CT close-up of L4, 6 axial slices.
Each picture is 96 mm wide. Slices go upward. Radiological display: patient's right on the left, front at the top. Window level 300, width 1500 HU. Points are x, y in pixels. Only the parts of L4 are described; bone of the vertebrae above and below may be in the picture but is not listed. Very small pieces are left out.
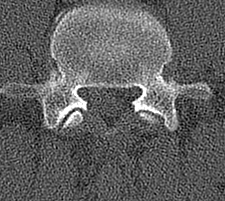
Image 1, axial, parts of L4: right inferior articular process of L4 at (75, 119); left inferior articular process of L4 at (145, 116).
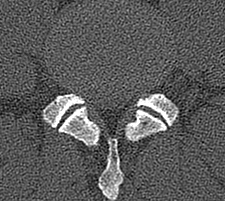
Image 2, axial, parts of L4: right lamina of L4 at (89, 132); left lamina of L4 at (134, 131); right inferior articular process of L4 at (72, 123); left inferior articular process of L4 at (152, 124); spinous process of L4 at (112, 177).
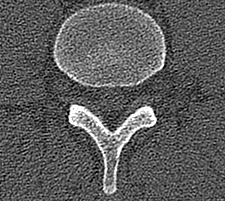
Image 3, axial, parts of L4: vertebral body of L4 at (107, 45); right lamina of L4 at (80, 117); left lamina of L4 at (144, 117); spinous process of L4 at (111, 151).
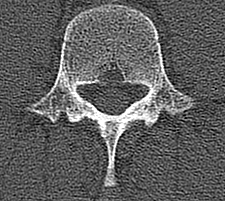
Image 4, axial, parts of L4: vertebral body of L4 at (113, 43); right pedicle of L4 at (62, 88); left pedicle of L4 at (163, 88); right transverse process of L4 at (41, 106); left transverse process of L4 at (183, 103); right lamina and pars region of L4 at (75, 110); left lamina and pars region of L4 at (148, 111); spinous process of L4 at (111, 143).
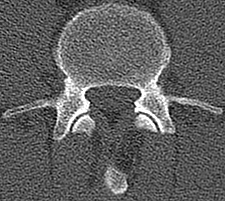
Image 5, axial, parts of L4: vertebral body of L4 at (111, 44); right pedicle of L4 at (69, 91); left pedicle of L4 at (154, 90); right transverse process of L4 at (41, 103); left transverse process of L4 at (203, 105); right superior articular process of L4 at (67, 115); left superior articular process of L4 at (146, 106); right lamina and pars region of L4 at (59, 103); left lamina and pars region of L4 at (165, 103).
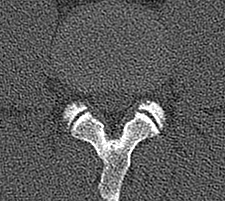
Image 6, axial, parts of L4: right superior articular process of L4 at (73, 110); left superior articular process of L4 at (154, 109).
On image 4 the right pedicle is about 11 mm wide and the left pedicle about 10 mm. The interpedicular distance on image 4 is about 29 mm. The body is about 47 mm wide and 34 mm deep at mid-height.